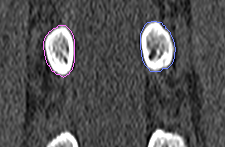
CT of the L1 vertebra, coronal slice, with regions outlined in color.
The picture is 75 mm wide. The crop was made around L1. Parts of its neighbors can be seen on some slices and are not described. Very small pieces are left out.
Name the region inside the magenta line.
The right pedicle of L1.
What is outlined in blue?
The left pedicle of L1.